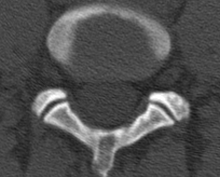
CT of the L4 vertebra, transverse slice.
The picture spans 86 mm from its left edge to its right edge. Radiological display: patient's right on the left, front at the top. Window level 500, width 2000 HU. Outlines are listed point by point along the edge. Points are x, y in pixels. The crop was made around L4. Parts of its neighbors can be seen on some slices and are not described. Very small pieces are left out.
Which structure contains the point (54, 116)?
The right inferior articular process of L4.
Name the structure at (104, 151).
The spinous process of L4.
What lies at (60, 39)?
The vertebral body of L4.
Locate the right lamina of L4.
Outline 69,105 89,127 106,130 106,139 95,141 78,140 60,130 58,126 64,119.